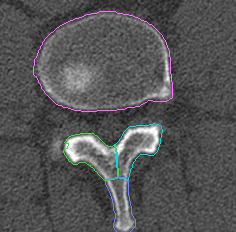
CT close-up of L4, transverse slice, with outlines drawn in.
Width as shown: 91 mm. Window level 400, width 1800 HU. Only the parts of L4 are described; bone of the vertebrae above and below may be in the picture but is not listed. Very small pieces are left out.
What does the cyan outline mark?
The left lamina of L4.
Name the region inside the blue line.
The spinous process of L4.
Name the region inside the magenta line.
The vertebral body of L4.
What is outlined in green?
The right lamina of L4.